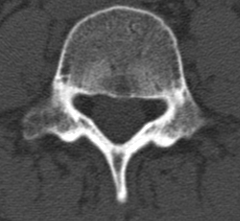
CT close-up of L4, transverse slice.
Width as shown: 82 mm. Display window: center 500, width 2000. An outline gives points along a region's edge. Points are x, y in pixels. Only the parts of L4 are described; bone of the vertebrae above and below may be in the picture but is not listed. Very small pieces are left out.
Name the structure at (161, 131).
The left lamina and pars region of L4.
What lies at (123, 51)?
The vertebral body of L4.
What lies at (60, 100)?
The right pedicle of L4.
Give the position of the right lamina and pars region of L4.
Outline (40, 114) (89, 116) (111, 139) (119, 142) (118, 168) (110, 169) (96, 146) (84, 137) (68, 143) (52, 135) (33, 140) (23, 139) (21, 131) (32, 126) (35, 123) (34, 118).
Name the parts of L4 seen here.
The vertebral body, both pedicles, the right transverse process, both laminae with the pars regions and the spinous process.
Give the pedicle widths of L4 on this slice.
Widths on this slice: right pedicle about 9 mm, left pedicle about 10 mm.